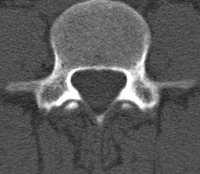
Lumbar spine CT, cropped around L3, 7 transverse slices.
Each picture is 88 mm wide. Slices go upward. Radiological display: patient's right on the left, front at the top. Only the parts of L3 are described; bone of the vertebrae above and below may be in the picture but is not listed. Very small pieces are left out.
Image 1, axial, parts of L3: the right inferior articular process.
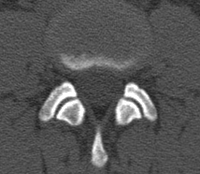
Image 2, axial, parts of L3: both laminae, both inferior articular processes and the spinous process.
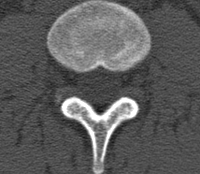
Image 3, axial, parts of L3: the vertebral body, both laminae and the spinous process.
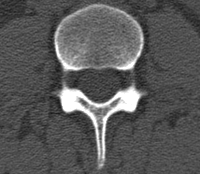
Image 4, axial, parts of L3: the vertebral body, both laminae and the spinous process.
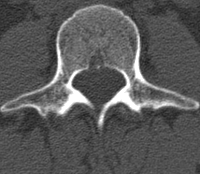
Image 5, axial, parts of L3: the vertebral body, both pedicles, both transverse processes and both laminae with the pars regions.
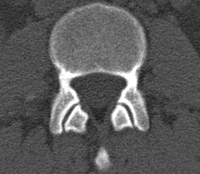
Image 6, axial, parts of L3: the vertebral body, both pedicles and both superior articular processes.
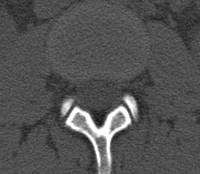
Image 7, axial, parts of L3: both superior articular processes.
Widths on image 5: right pedicle about 9 mm, left pedicle about 8 mm. The interpedicular distance on image 5 is about 22 mm. Midline anteroposterior diameter of the bony canal: about 14 mm. The body is about 38 mm wide and 29 mm deep at mid-height.